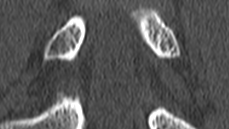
Lumbar spine CT, cropped around L4, coronal slice.
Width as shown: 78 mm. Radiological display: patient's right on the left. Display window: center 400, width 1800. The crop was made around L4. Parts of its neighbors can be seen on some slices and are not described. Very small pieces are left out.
Parts of L4 on this slice: the vertebral body and both pedicles. On this slice the pedicles lie about 22 mm apart.